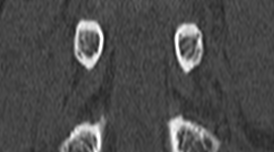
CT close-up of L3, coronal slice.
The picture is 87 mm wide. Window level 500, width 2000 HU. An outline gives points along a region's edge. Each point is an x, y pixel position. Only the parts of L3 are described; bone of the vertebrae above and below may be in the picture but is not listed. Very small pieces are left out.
Findings: Of L3, the slice shows both pedicles. On this slice the right pedicle is about 10 mm wide and the left pedicle about 10 mm. On this slice the pedicles lie about 22 mm apart.
Position of the right pedicle of L3: outline 81,17 99,20 105,31 104,53 92,72 72,54 73,30.
Left pedicle of L3: outline 184,20 198,24 205,41 201,64 187,74 176,61 172,44 175,28.